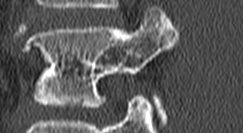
CT of the L4 vertebra, sagittal slice.
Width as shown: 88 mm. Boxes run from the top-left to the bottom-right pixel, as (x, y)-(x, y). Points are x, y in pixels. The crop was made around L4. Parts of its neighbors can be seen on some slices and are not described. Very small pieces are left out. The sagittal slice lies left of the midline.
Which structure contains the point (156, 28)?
The left superior articular process of L4.
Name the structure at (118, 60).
The left pedicle of L4.
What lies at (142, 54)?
The left lamina and pars region of L4.
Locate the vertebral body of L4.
Box (23, 24)-(119, 107).
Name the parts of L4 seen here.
The vertebral body, the left pedicle, the left superior articular process, the left lamina and pars region and the left inferior articular process.